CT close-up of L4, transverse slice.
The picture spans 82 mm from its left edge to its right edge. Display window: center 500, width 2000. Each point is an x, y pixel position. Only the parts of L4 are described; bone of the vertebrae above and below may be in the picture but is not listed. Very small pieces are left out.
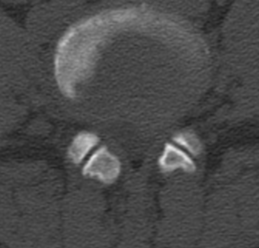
Of L4, the slice shows the vertebral body, both laminae and both inferior articular processes.
{"vertebral body of L4": "(76, 51)", "right lamina of L4": "(111, 166)", "left lamina of L4": "(165, 167)", "right inferior articular process of L4": "(89, 169)", "left inferior articular process of L4": "(177, 157)"}